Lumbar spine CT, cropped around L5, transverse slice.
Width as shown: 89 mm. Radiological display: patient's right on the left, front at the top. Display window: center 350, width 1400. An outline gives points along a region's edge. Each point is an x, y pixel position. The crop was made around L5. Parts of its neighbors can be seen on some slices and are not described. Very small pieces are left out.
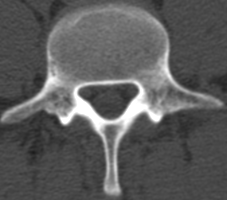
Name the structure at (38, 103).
The right transverse process of L5.
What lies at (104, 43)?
The vertebral body of L5.
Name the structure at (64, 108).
The right lamina and pars region of L5.
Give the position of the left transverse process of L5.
Outline 175,83 187,89 215,97 222,101 222,107 196,108 177,105 173,102 171,93.